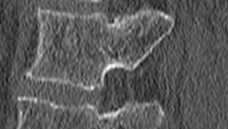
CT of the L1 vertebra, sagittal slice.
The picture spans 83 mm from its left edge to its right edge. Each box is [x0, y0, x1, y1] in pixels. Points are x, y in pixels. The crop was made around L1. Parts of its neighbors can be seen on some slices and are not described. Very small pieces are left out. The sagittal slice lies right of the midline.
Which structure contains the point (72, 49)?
The vertebral body of L1.
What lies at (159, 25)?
The right superior articular process of L1.
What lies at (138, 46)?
The right lamina and pars region of L1.
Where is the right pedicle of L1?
Box [109, 18, 124, 68].